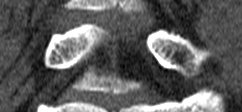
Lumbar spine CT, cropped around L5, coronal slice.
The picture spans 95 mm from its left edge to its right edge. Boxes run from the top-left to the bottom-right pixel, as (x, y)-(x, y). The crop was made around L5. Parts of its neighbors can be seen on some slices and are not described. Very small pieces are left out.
Vertebral body of L5, in 2 parts: box (72, 60)-(143, 94); box (75, 24)-(112, 61).
Right pedicle of L5: box (44, 29)-(84, 70).
Position of the left pedicle of L5: box (146, 30)-(197, 77).
Position of the left transverse process of L5: box (191, 47)-(210, 75).
Findings: Parts of L5 on this slice: the vertebral body, both pedicles and the left transverse process.